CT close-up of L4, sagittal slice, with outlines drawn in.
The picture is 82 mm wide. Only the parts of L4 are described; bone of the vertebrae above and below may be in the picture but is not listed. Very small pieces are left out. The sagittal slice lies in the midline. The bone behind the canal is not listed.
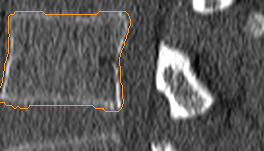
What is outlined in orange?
The vertebral body of L4.